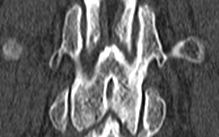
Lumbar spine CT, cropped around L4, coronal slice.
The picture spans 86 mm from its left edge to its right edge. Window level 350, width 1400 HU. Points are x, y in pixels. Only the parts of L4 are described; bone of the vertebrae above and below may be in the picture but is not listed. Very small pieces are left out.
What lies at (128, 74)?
The left lamina and pars region of L4.
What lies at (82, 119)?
The right inferior articular process of L4.
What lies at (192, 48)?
The left transverse process of L4.
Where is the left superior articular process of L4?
(146, 37).